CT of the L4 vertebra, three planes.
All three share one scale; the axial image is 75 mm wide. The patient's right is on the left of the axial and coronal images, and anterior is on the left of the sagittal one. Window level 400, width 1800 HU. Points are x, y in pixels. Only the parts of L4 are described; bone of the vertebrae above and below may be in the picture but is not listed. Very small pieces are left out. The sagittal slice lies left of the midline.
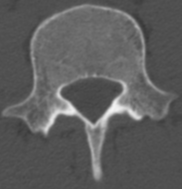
Image 1, axial, parts of L4: vertebral body of L4 at (84, 41); right pedicle of L4 at (39, 90); left pedicle of L4 at (142, 85); right transverse process of L4 at (18, 111); left transverse process of L4 at (165, 98); right superior articular process of L4 at (45, 129); right lamina and pars region of L4 at (38, 111); left lamina and pars region of L4 at (137, 107); spinous process of L4 at (95, 142).
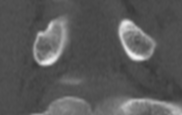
Image 2, coronal, parts of L4: vertebral body of L4 at (58, 27); right pedicle of L4 at (45, 52); left pedicle of L4 at (138, 45).
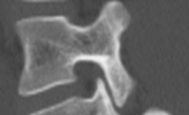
Image 3, sagittal, parts of L4: vertebral body of L4 at (48, 45); left pedicle of L4 at (85, 40); left superior articular process of L4 at (113, 17); left lamina and pars region of L4 at (108, 49); left inferior articular process of L4 at (116, 87).
Summary: On image 1 the right pedicle is about 14 mm wide and the left pedicle about 12 mm. On image 1 the pedicles lie about 24 mm apart. The bony canal measures about 16 mm from front to back in the midline.